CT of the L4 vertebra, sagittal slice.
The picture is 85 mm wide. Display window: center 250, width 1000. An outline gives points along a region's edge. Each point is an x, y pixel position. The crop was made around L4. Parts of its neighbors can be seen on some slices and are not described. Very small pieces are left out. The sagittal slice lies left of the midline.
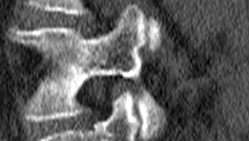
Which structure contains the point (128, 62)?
The left lamina and pars region of L4.
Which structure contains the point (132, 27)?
The left superior articular process of L4.
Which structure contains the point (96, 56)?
The left pedicle of L4.
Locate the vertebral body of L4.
Outline 53,25 77,28 88,38 80,49 76,67 82,83 78,100 85,111 69,119 28,122 23,108 49,64 33,48 13,43 8,33 14,28.